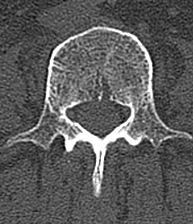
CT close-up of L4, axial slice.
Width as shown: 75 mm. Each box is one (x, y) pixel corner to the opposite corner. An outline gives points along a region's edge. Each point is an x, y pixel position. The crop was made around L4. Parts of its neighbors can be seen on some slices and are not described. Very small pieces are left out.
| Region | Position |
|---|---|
| vertebral body of L4 | box (45, 26) to (155, 105) |
| right pedicle of L4 | box (38, 100) to (78, 121) |
| left pedicle of L4 | box (126, 99) to (161, 121) |
| right transverse process of L4 | outline 40,120 42,123 36,141 20,142 15,145 8,143 9,138 31,129 |
| left transverse process of L4 | outline 161,121 169,128 188,133 192,135 192,139 179,137 163,138 |
| right lamina and pars region of L4 | box (32, 121) to (100, 161) |
| left lamina and pars region of L4 | box (100, 120) to (166, 161) |
| spinous process of L4 | box (92, 160) to (105, 197) |
Parts of L4 on this slice: the vertebral body, both pedicles, both transverse processes, both laminae with the pars regions and the spinous process.